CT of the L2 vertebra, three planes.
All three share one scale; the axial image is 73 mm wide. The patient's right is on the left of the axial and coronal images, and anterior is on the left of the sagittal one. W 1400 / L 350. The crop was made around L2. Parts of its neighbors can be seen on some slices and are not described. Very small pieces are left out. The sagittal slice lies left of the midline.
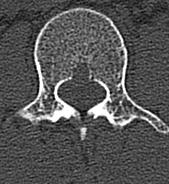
Image 1, axial, parts of L2: the vertebral body, both pedicles, both transverse processes, the left superior articular process, both laminae with the pars regions and the spinous process.
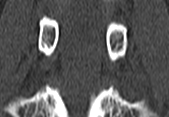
Image 2, coronal, parts of L2: both pedicles.
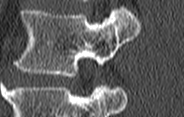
Image 3, sagittal, parts of L2: the vertebral body, the left pedicle, the left superior articular process and the left lamina and pars region.
Summary: Widths on image 1: right pedicle about 8 mm, left pedicle about 9 mm. On image 1 the pedicles lie about 20 mm apart.